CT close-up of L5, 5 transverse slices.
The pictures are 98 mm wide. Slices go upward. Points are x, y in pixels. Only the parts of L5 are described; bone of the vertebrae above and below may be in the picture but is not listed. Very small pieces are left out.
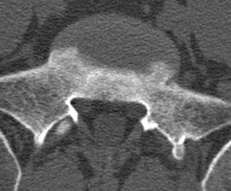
Image 1, axial, parts of L5: right inferior articular process of L5 at (64, 126).
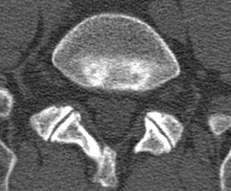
Image 2, axial, parts of L5: vertebral body of L5 at (108, 50); right lamina of L5 at (90, 146); left lamina of L5 at (140, 147); right inferior articular process of L5 at (66, 134); left inferior articular process of L5 at (158, 145); spinous process of L5 at (105, 174).
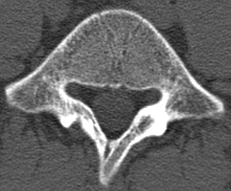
Image 3, axial, parts of L5: vertebral body of L5 at (118, 48); right pedicle of L5 at (42, 81); left pedicle of L5 at (186, 89); right transverse process of L5 at (17, 92); left transverse process of L5 at (208, 106); right lamina and pars region of L5 at (67, 110); left lamina and pars region of L5 at (152, 120); spinous process of L5 at (109, 162).
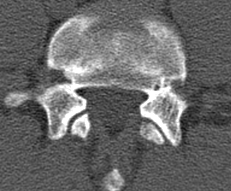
Image 4, axial, parts of L5: vertebral body of L5 at (98, 48); right pedicle of L5 at (61, 89); left pedicle of L5 at (168, 94); right transverse process of L5 at (14, 98); right superior articular process of L5 at (59, 114); left superior articular process of L5 at (169, 122); right lamina and pars region of L5 at (45, 103); left lamina and pars region of L5 at (177, 106).
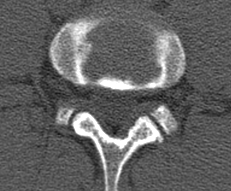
Image 5, axial, parts of L5: right superior articular process of L5 at (64, 114); left superior articular process of L5 at (164, 117).
The bony canal measures about 21 mm from front to back in the midline. The body is about 65 mm wide and 34 mm deep at mid-height.